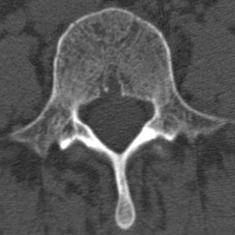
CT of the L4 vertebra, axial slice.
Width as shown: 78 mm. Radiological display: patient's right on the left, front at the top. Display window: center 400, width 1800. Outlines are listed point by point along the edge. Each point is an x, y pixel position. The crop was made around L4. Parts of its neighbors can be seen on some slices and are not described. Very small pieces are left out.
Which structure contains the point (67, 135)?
The right lamina and pars region of L4.
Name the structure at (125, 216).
The spinous process of L4.
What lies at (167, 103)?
The left pedicle of L4.
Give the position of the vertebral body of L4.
Outline (108, 5) (129, 8) (164, 33) (176, 83) (147, 101) (105, 96) (91, 103) (51, 87) (60, 35) (76, 18).
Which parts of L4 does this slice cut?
The vertebral body, both pedicles, both transverse processes, both laminae with the pars regions and the spinous process.
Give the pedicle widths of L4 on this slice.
Widths on this slice: right pedicle about 11 mm, left pedicle about 10 mm.